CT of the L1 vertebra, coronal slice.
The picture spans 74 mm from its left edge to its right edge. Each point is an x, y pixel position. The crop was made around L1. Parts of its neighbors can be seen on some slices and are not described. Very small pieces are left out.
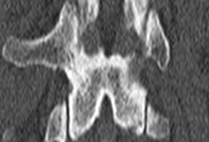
{"right transverse process of L1": "(16, 51)", "right superior articular process of L1": "(67, 27)", "left superior articular process of L1": "(153, 34)", "right lamina and pars region of L1": "(87, 73)", "left lamina and pars region of L1": "(124, 89)", "right inferior articular process of L1": "(76, 129)", "left inferior articular process of L1": "(140, 109)"}
Of L1, the slice shows the right transverse process, both superior articular processes, both laminae with the pars regions and both inferior articular processes.